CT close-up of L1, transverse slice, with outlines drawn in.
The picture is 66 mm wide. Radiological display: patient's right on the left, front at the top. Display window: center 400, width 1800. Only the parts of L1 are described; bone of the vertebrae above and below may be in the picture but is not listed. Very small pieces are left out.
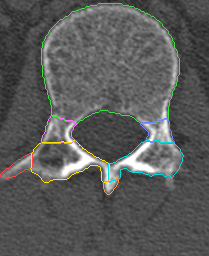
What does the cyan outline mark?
The left lamina and pars region of L1.
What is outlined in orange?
The spinous process of L1.
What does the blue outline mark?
The left pedicle of L1.
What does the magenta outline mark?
The right pedicle of L1.
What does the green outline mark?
The vertebral body of L1.
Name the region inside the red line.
The right transverse process of L1.
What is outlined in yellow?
The right lamina and pars region of L1.